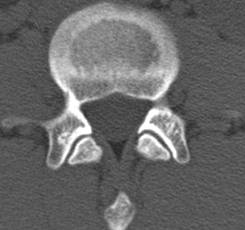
Lumbar spine CT, cropped around L4, axial slice.
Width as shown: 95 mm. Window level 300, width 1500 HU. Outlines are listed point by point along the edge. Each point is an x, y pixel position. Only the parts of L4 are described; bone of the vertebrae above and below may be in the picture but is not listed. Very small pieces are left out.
The vertebral body of L4 is at outline (102, 1) (145, 8) (168, 23) (182, 59) (167, 94) (147, 101) (116, 95) (87, 103) (64, 96) (53, 83) (46, 52) (58, 23).
Right pedicle of L4: outline (64, 95) (87, 101) (81, 107) (83, 113) (62, 113) (65, 101).
Position of the left pedicle of L4: outline (162, 93) (167, 93) (165, 98) (170, 111) (150, 110) (153, 104) (147, 99).
The right transverse process of L4 is at outline (11, 118) (27, 118) (33, 121) (53, 118) (54, 123) (48, 131) (35, 123) (18, 124) (13, 127) (3, 125) (4, 121).
Position of the right superior articular process of L4: outline (71, 112) (84, 115) (91, 124) (93, 133) (80, 137) (73, 145) (64, 165) (60, 169) (52, 170) (44, 161) (49, 144) (50, 128) (54, 121).
The left superior articular process of L4 is at outline (149, 110) (169, 111) (182, 124) (191, 155) (188, 164) (176, 163) (166, 145) (152, 132) (138, 133).
The left lamina and pars region of L4 is at outline (169, 111) (181, 116) (186, 121) (186, 129) (184, 130) (184, 128) (182, 125).
- Parts of L4 on this slice: the vertebral body, both pedicles, the right transverse process, both superior articular processes and the left lamina and pars region.